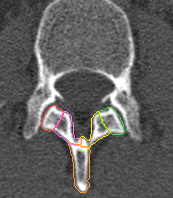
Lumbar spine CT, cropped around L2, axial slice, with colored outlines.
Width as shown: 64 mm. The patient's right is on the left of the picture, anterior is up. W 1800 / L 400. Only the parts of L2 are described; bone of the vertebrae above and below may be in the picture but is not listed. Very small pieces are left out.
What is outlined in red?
The right inferior articular process of L2.
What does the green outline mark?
The left inferior articular process of L2.
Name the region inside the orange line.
The spinous process of L2.
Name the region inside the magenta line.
The right lamina of L2.
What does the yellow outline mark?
The left lamina of L2.